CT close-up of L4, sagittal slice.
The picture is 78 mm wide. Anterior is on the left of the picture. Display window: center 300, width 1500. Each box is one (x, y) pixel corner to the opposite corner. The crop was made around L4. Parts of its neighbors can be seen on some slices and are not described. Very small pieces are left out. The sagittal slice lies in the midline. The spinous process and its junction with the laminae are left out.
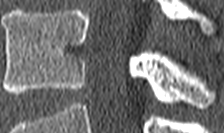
Position of the vertebral body of L4: box (0, 9) to (91, 94).
Of L4, the slice shows the vertebral body. Body height: about 30 mm anterior, 26 mm central, 28 mm posterior.